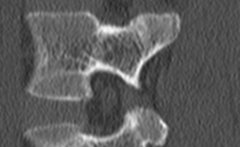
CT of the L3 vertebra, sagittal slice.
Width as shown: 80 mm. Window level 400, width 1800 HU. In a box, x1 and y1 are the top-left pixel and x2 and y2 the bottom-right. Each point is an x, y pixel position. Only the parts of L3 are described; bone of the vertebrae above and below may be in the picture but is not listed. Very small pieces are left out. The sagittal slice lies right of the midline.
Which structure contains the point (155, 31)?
The right superior articular process of L3.
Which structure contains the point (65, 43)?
The vertebral body of L3.
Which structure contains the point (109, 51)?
The right pedicle of L3.
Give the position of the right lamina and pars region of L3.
Box x1=121 y1=25 x2=156 y2=90.